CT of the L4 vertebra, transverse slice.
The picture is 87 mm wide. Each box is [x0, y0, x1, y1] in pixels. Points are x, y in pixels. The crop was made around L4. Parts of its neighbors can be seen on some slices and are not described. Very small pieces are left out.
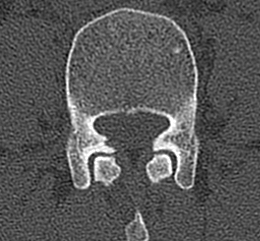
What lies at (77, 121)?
The right pedicle of L4.
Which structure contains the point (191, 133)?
The left lamina and pars region of L4.
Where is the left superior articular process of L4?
Box [153, 129, 199, 190].
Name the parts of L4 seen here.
The vertebral body, both pedicles, both superior articular processes and both laminae with the pars regions.